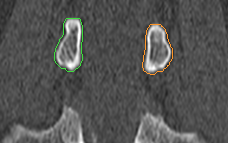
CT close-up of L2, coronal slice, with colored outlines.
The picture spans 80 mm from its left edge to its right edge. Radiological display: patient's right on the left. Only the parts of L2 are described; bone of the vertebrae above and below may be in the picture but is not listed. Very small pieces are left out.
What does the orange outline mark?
The left pedicle of L2.
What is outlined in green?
The right pedicle of L2.